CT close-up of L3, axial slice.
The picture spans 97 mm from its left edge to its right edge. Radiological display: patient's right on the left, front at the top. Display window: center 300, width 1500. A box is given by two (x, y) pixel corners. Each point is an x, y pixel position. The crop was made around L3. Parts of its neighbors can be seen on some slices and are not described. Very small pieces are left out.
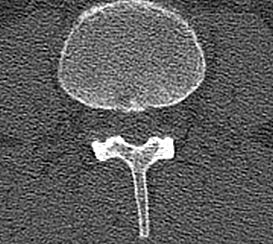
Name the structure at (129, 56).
The vertebral body of L3.
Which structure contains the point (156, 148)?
The left lamina of L3.
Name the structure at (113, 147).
The right lamina of L3.
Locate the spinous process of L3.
Box (132, 171)-(150, 238).
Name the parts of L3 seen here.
The vertebral body, both laminae and the spinous process.